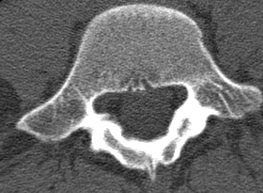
Lumbar spine CT, cropped around L5, axial slice.
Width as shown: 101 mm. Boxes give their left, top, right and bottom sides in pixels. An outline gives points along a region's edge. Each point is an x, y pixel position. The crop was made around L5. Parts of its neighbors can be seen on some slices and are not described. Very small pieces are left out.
The slice cuts L5 through the vertebral body, both pedicles, both transverse processes and both laminae with the pars regions.
Position of the vertebral body of L5: box left=66, top=3, right=218, bottom=94.
Position of the right pedicle of L5: box left=52, top=79, right=106, bottom=102.
Left pedicle of L5: box left=185, top=66, right=235, bottom=99.
Position of the right transverse process of L5: box left=16, top=98, right=62, bottom=132.
Left transverse process of L5: box left=225, top=83, right=262, bottom=112.
Position of the right lamina and pars region of L5: outline (59, 101) (93, 101) (98, 112) (115, 116) (126, 136) (151, 141) (154, 173) (122, 168) (106, 152) (91, 153) (91, 138) (85, 129) (59, 141) (46, 141) (32, 135) (30, 131) (40, 132) (61, 120) (62, 108).
The left lamina and pars region of L5 is at outline (187, 99) (226, 99) (228, 108) (248, 112) (239, 119) (211, 116) (204, 131) (186, 143) (175, 165) (162, 167) (154, 173) (150, 140) (159, 138) (165, 132) (174, 111).